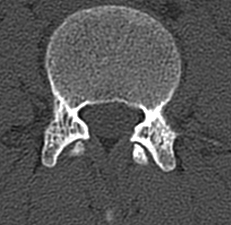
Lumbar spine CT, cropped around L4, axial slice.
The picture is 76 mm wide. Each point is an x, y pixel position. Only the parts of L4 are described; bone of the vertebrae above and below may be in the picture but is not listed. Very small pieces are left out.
The vertebral body of L4 is at (107, 54).
Position of the right pedicle of L4: (59, 113).
Position of the left pedicle of L4: (157, 115).
Position of the right superior articular process of L4: (71, 129).
Position of the left superior articular process of L4: (158, 139).
The right lamina and pars region of L4 is at (52, 125).
- Of L4, the slice shows the vertebral body, both pedicles, both superior articular processes and the right lamina and pars region.